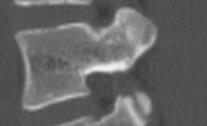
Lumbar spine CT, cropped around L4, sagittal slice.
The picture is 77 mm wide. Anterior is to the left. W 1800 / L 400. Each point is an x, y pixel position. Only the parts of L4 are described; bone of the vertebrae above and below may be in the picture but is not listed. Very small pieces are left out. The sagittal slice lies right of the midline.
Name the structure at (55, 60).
The vertebral body of L4.
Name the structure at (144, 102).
The right inferior articular process of L4.
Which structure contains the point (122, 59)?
The right lamina and pars region of L4.
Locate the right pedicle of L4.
(100, 51).